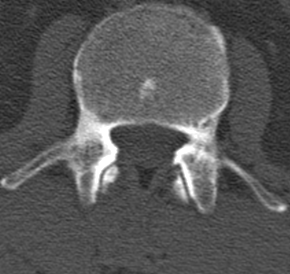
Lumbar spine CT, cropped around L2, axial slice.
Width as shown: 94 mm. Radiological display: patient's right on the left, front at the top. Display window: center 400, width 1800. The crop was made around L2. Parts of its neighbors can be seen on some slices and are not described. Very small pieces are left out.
Of L2, the slice shows the vertebral body, both pedicles, both transverse processes, both superior articular processes and both laminae with the pars regions. Widths on this slice: right pedicle about 12 mm, left pedicle about 10 mm. The interpedicular distance on this slice is about 24 mm.